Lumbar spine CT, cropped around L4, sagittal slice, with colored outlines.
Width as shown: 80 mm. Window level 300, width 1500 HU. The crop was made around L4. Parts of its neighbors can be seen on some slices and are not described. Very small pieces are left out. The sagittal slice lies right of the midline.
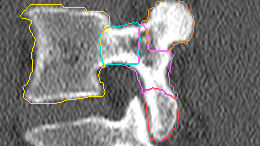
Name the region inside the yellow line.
The vertebral body of L4.
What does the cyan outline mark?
The right pedicle of L4.
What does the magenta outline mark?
The right lamina and pars region of L4.
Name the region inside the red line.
The right inferior articular process of L4.
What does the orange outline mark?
The right superior articular process of L4.